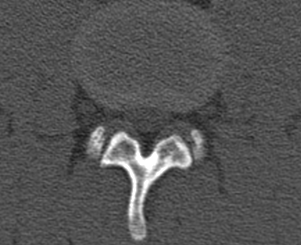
CT close-up of L3, transverse slice.
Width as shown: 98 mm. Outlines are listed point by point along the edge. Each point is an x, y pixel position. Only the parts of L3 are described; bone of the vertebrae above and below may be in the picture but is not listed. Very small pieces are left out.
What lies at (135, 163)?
The right lamina of L3.
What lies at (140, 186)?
The spinous process of L3.
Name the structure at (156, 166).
The left lamina of L3.
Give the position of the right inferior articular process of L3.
Outline 119,132 126,135 130,156 121,166 103,167 101,158 108,141.